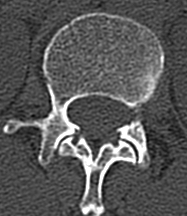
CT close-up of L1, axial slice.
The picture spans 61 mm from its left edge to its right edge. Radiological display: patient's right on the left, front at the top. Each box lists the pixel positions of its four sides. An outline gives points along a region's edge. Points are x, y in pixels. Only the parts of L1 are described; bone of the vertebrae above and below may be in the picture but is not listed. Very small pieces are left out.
Vertebral body of L1: box left=42, top=11, right=165, bottom=107.
The right pedicle of L1 is at box left=49, top=94, right=71, bottom=115.
Position of the right transverse process of L1: box left=2, top=118, right=39, bottom=134.
The right superior articular process of L1 is at box left=37, top=115, right=79, bottom=166.
Left superior articular process of L1: box left=117, top=122, right=151, bottom=169.
Position of the right lamina and pars region of L1: outline (53, 114) (65, 114) (59, 115) (53, 117) (49, 121) (47, 126) (42, 130) (37, 127) (38, 122) (40, 122) (47, 116).
The slice cuts L1 through the vertebral body, the right pedicle, the right transverse process, both superior articular processes and the right lamina and pars region.